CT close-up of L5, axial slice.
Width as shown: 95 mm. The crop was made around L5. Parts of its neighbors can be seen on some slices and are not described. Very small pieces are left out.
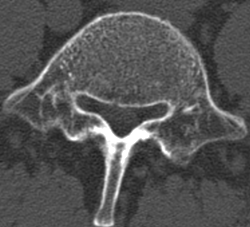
- Of L5, the slice shows the vertebral body, both pedicles, both transverse processes, both laminae with the pars regions and the spinous process.